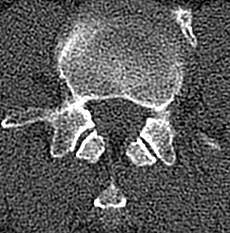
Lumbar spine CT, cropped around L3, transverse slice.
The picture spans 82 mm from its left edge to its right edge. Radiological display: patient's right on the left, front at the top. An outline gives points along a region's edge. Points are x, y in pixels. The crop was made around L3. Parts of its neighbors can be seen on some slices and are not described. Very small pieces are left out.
The slice cuts L3 through the vertebral body, both pedicles, both transverse processes, both superior articular processes and both laminae with the pars regions.
The vertebral body of L3 appears in 2 pieces: outline 88,16 119,17 132,25 114,29 104,37 123,48 126,55 150,52 152,57 146,59 155,61 161,39 166,46 175,48 185,76 181,93 168,109 151,111 128,101 71,97 56,71 54,49 77,19; outline 178,8 188,11 191,15 191,25 195,38 194,46 183,34 182,26 172,15 172,10.
The right pedicle of L3 is at outline 67,97 89,99 86,105 88,112 58,112.
The left pedicle of L3 is at outline 155,109 169,109 171,111 169,122 151,119 153,116 151,111.
The right transverse process of L3 is at outline 27,108 56,109 58,111 51,122 40,121 13,129 1,126 1,121 7,115.
Position of the left transverse process of L3: outline 201,135 205,135 209,138 214,139 218,143 219,148 218,149 215,148 211,148 209,146 206,145 201,140.
The right superior articular process of L3 is at outline 83,113 91,114 95,127 80,138 73,152 59,159 51,157 53,131 69,117.
Position of the left superior articular process of L3: outline 147,118 159,122 172,137 177,157 173,166 166,166 157,159 140,137 140,131.
Position of the right lamina and pars region of L3: outline 60,111 89,112 78,114 70,117 60,124 53,131 51,121 54,118 55,114.
Position of the left lamina and pars region of L3: outline 156,120 159,121 169,122 171,124 173,129 176,134 175,135 175,138 174,140 170,136 168,131 163,126 162,126 158,122.